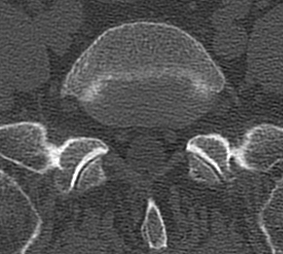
Lumbar spine CT, cropped around L5, axial slice.
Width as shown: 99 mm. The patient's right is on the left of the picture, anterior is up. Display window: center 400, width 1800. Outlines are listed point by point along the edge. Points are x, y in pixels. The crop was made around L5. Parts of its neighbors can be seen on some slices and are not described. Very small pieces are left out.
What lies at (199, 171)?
The left inferior articular process of L5.
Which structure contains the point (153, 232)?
The spinous process of L5.
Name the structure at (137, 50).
The vertebral body of L5.
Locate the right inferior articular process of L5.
Outline 98,156 103,158 102,182 97,188 91,187 82,193 78,192 76,184 81,171.